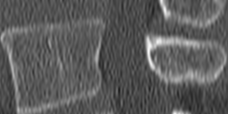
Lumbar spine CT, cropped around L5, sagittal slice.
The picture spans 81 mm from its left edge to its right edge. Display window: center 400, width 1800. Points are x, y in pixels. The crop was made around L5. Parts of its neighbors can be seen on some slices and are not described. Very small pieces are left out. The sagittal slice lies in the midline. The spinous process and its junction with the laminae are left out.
Of L5, the slice shows the vertebral body.
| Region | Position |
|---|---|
| vertebral body of L5 | (57, 61) |